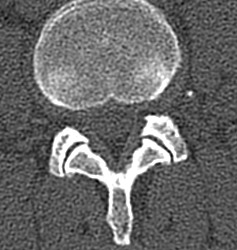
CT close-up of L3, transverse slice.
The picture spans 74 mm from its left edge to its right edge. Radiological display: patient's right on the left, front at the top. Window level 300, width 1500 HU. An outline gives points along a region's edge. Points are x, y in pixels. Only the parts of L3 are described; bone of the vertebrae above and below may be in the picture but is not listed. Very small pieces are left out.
The slice cuts L3 through both laminae, both inferior articular processes and the spinous process.
Right lamina of L3: outline (90, 150) (99, 154) (113, 171) (118, 172) (118, 183) (105, 184) (82, 175).
Left lamina of L3: outline (142, 146) (152, 168) (139, 177) (133, 185) (118, 183) (118, 172) (126, 168) (134, 150).
The right inferior articular process of L3 is at outline (85, 141) (89, 142) (90, 153) (82, 174) (72, 178) (65, 176) (64, 162) (67, 154) (76, 145).
Position of the left inferior articular process of L3: outline (144, 138) (154, 139) (164, 146) (172, 154) (172, 163) (168, 166) (152, 166) (142, 149).
Spinous process of L3: outline (107, 183) (133, 185) (131, 202) (134, 208) (134, 227) (129, 246) (119, 246) (113, 242) (112, 232) (105, 221) (108, 204).